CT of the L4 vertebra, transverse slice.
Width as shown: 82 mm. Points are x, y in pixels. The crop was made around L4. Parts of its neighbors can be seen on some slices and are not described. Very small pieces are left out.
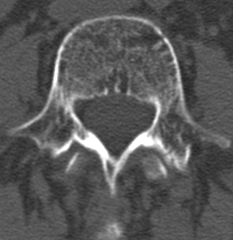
Findings: Parts of L4 on this slice: the vertebral body, both pedicles, both transverse processes, both superior articular processes, both laminae with the pars regions and the spinous process. Widths on this slice: right pedicle about 10 mm, left pedicle about 12 mm. On this slice the pedicles lie about 27 mm apart.
Position of the vertebral body of L4: (129, 55).
Right pedicle of L4: (58, 109).
The left pedicle of L4 is at (172, 111).
The right transverse process of L4 is at (31, 128).
Left transverse process of L4: (197, 132).
Position of the right superior articular process of L4: (56, 152).
The left superior articular process of L4 is at (174, 156).
The right lamina and pars region of L4 is at (51, 135).
Position of the left lamina and pars region of L4: (165, 136).
Spinous process of L4: (111, 180).